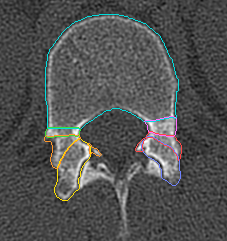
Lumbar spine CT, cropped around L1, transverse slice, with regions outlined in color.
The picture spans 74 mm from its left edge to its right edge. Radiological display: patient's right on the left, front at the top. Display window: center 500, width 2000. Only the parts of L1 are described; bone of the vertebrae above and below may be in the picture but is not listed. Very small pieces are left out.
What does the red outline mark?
The left lamina and pars region of L1.
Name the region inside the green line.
The right pedicle of L1.
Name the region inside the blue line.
The left superior articular process of L1.
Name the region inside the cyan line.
The vertebral body of L1.
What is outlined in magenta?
The left pedicle of L1.
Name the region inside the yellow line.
The right superior articular process of L1.
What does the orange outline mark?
The right lamina and pars region of L1.